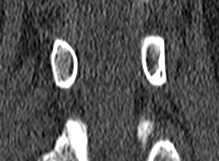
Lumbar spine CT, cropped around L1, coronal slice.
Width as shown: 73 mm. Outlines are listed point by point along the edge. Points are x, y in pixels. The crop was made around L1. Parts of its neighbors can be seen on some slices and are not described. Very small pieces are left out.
Of L1, the slice shows both pedicles. Widths on this slice: right pedicle about 10 mm, left pedicle about 9 mm. On this slice the pedicles lie about 22 mm apart.
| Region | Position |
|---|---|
| right pedicle of L1 | outline 58,37 72,44 78,57 78,75 71,88 58,88 52,78 49,58 52,43 |
| left pedicle of L1 | outline 147,35 162,35 165,40 168,75 164,86 152,86 143,74 140,46 |